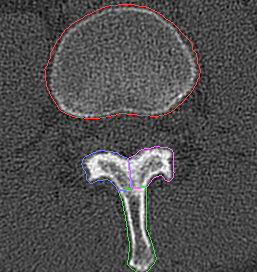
Lumbar spine CT, cropped around L2, transverse slice, with regions outlined in color.
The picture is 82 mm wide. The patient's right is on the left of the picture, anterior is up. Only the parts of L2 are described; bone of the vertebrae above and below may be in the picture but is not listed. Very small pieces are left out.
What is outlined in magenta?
The left lamina of L2.
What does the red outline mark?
The vertebral body of L2.
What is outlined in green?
The spinous process of L2.
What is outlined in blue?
The right lamina of L2.